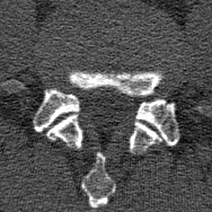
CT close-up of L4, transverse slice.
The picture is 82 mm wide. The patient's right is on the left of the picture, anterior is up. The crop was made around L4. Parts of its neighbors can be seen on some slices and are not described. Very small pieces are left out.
The slice cuts L4 through both laminae, both inferior articular processes and the spinous process.